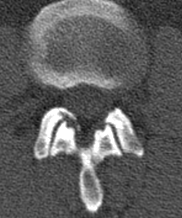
CT close-up of L1, transverse slice.
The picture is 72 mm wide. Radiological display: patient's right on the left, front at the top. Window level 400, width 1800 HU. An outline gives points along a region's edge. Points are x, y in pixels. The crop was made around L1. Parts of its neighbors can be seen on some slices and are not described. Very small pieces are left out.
Of L1, the slice shows both laminae, both inferior articular processes and the spinous process.
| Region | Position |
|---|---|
| right lamina of L1 | outline 71,128 76,129 75,138 78,149 90,148 90,161 81,161 77,153 65,153 |
| left lamina of L1 | outline 96,129 101,129 103,141 113,156 100,161 90,161 90,148 |
| right inferior articular process of L1 | outline 63,122 67,122 71,127 65,152 51,157 49,155 50,146 53,142 55,131 59,124 |
| left inferior articular process of L1 | outline 104,126 112,128 117,143 123,150 121,157 113,155 103,142 101,129 |
| spinous process of L1 | outline 85,160 95,164 96,175 104,189 104,201 96,213 87,212 80,198 79,171 81,161 |